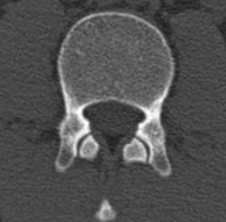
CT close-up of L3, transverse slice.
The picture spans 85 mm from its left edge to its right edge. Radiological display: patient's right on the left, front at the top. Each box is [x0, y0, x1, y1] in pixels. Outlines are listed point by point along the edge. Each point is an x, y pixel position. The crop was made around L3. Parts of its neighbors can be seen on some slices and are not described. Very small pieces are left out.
Findings: Of L3, the slice shows the vertebral body, both pedicles, both superior articular processes and both laminae with the pars regions. Width of the right pedicle on this slice: about 8 mm.
Position of the vertebral body of L3: box [56, 11, 176, 110].
Right pedicle of L3: box [64, 99, 88, 116].
Position of the left pedicle of L3: box [139, 105, 163, 121].
Right superior articular process of L3: box [53, 117, 91, 172].
The left superior articular process of L3 is at box [135, 120, 172, 178].
The right lamina and pars region of L3 is at outline 82,115 85,117 83,117 70,123 63,130 61,134 61,137 59,136 58,125 61,119 64,116 81,116.
Position of the left lamina and pars region of L3: outline 144,117 147,117 149,119 155,119 161,121 164,126 166,136 157,128 149,122 143,120.